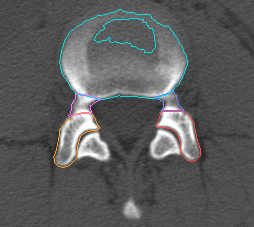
Lumbar spine CT, cropped around L4, transverse slice, with outlines drawn in.
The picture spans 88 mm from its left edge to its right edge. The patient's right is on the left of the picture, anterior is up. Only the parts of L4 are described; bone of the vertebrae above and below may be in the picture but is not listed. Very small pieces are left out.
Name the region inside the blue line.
The left pedicle of L4.
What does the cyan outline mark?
The vertebral body of L4.
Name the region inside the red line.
The left superior articular process of L4.
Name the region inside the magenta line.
The right pedicle of L4.
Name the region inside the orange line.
The right superior articular process of L4.